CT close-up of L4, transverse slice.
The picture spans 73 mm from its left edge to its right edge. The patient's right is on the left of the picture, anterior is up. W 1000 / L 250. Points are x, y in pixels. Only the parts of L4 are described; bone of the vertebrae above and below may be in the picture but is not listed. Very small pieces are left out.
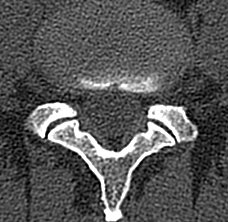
Parts of L4 on this slice: both laminae, both inferior articular processes and the spinous process.
Right lamina of L4: (82, 143).
The left lamina of L4 is at (143, 144).
Right inferior articular process of L4: (60, 133).
The left inferior articular process of L4 is at (162, 137).
Spinous process of L4: (115, 181).